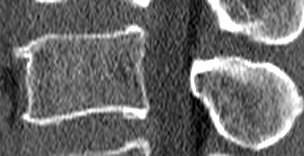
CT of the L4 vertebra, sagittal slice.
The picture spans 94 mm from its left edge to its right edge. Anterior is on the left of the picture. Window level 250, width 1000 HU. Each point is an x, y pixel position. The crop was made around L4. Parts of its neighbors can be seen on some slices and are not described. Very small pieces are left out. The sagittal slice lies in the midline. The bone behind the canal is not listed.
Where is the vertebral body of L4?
(70, 76).
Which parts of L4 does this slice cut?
The vertebral body.
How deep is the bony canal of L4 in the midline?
Midline anteroposterior diameter of the bony canal: about 14 mm.